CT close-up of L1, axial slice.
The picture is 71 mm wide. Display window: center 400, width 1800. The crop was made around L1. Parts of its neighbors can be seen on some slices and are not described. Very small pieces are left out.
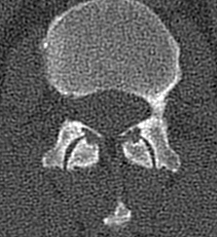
Of L1, the slice shows both laminae, both inferior articular processes and the spinous process.